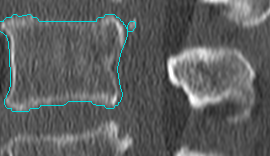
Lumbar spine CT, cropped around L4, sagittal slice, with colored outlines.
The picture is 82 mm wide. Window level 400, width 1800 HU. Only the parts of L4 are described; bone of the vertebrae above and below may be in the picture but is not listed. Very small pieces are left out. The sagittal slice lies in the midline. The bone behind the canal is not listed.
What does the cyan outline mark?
The vertebral body of L4.